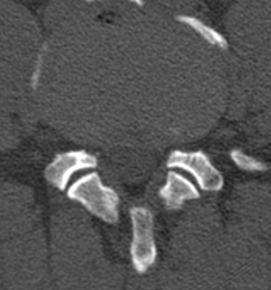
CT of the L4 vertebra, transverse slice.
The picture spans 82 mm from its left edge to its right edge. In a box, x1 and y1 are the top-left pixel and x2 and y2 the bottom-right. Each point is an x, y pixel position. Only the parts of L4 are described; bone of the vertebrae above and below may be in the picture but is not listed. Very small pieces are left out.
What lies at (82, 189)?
The right inferior articular process of L4.
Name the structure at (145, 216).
The left lamina of L4.
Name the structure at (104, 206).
The right lamina of L4.
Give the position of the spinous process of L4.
Box x1=128 y1=224 x2=158 y2=274.